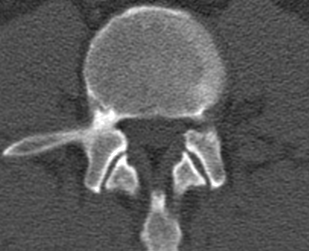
Lumbar spine CT, cropped around L4, transverse slice.
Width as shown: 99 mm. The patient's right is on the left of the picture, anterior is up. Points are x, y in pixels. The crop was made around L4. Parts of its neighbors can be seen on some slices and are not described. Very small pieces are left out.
Parts of L4 on this slice: the vertebral body, both pedicles, the right transverse process, both superior articular processes and the right lamina and pars region.
{"vertebral body of L4": "(147, 61)", "right pedicle of L4": "(100, 120)", "left pedicle of L4": "(210, 126)", "right transverse process of L4": "(31, 144)", "right superior articular process of L4": "(106, 146)", "left superior articular process of L4": "(206, 146)", "right lamina and pars region of L4": "(85, 142)"}